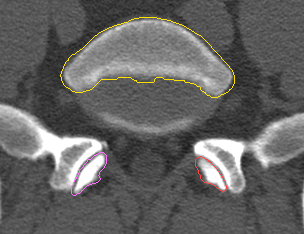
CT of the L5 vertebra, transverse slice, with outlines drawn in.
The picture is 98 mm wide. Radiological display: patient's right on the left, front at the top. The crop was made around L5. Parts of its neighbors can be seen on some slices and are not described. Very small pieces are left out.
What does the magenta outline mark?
The right inferior articular process of L5.
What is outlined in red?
The left inferior articular process of L5.
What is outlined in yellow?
The vertebral body of L5.